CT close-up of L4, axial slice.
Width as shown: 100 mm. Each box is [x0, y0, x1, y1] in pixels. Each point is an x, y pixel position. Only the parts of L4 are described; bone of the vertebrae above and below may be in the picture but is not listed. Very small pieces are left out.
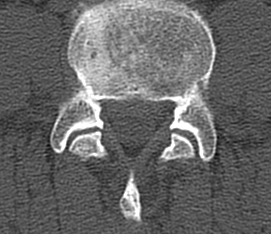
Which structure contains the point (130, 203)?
The spinous process of L4.
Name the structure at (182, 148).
The left inferior articular process of L4.
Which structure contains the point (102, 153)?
The right lamina of L4.
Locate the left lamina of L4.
Box [158, 145, 175, 162].